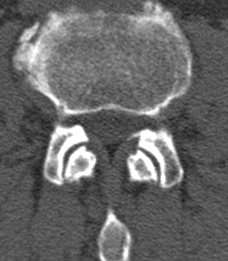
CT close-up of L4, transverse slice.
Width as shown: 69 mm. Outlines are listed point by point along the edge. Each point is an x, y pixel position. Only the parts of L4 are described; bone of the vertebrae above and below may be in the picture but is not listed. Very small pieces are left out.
Position of the vertebral body of L4: outline 147,2 172,12 193,57 186,93 163,111 71,115 18,69 23,33 49,13 72,6 136,13.
The right pedicle of L4 is at outline 58,110 63,110 69,114 71,114 64,121 62,126 56,128 54,125 59,116.
The right superior articular process of L4 is at outline 76,124 86,130 89,141 69,150 64,159 63,183 53,185 43,177 50,137 57,127.
Position of the left superior articular process of L4: outline 144,128 166,131 173,138 185,170 184,180 180,185 171,189 160,187 158,163 138,146 135,138 132,138 135,132.
The slice cuts L4 through the vertebral body, the right pedicle and both superior articular processes.